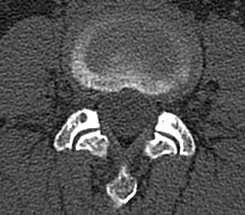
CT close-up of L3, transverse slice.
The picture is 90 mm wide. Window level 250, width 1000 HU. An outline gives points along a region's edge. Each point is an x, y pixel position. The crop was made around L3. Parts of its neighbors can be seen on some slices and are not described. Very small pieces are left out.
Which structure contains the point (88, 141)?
The right inferior articular process of L3.
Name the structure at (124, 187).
The spinous process of L3.
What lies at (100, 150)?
The right lamina of L3.
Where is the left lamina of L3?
Outline (148, 140) (153, 141) (162, 157) (152, 160) (144, 154) (143, 147).